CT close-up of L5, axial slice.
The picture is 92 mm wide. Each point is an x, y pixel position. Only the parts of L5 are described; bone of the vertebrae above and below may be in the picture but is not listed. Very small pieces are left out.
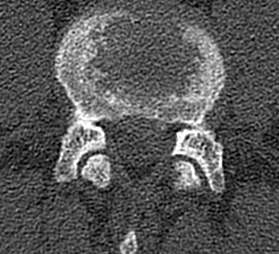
Findings: Parts of L5 on this slice: the vertebral body, the right pedicle and both superior articular processes.
The vertebral body of L5 is at (77, 63).
Right pedicle of L5: (79, 118).
Right superior articular process of L5: (83, 137).
The left superior articular process of L5 is at (200, 145).